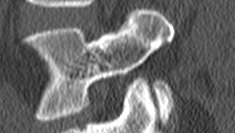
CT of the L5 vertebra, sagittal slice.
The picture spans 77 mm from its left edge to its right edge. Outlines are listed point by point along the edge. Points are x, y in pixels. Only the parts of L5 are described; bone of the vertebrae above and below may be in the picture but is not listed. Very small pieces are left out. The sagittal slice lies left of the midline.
The slice cuts L5 through the vertebral body, the left pedicle, the left superior articular process, the left lamina and pars region and the left inferior articular process.
The vertebral body of L5 is at outline 80,27 84,35 95,38 89,46 88,105 58,121 36,119 50,77 46,64 22,39 42,29.
The left pedicle of L5 is at outline 110,32 113,36 121,36 124,73 114,73 110,78 90,84 87,77 88,45 94,38.
Left superior articular process of L5: outline 137,9 160,11 175,30 171,43 168,41 151,56 145,55 146,51 132,50 130,46 138,43 129,36 116,36 127,17.
The left lamina and pars region of L5 is at outline 121,36 135,39 138,45 130,47 133,50 147,51 145,54 150,55 145,64 135,66 132,73 124,73.
Position of the left inferior articular process of L5: outline 152,83 166,83 171,90 172,109 169,113 169,121 165,124 161,123 159,106 152,91.